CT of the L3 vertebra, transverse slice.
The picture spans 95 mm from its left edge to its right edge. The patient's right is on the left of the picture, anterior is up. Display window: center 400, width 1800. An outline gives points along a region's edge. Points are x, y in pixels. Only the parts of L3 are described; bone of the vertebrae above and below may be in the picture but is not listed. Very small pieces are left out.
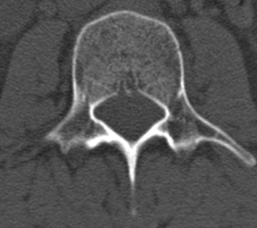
Vertebral body of L3: outline (121, 7) (172, 24) (185, 55) (187, 96) (165, 103) (136, 97) (103, 103) (72, 92) (77, 30).
Right pedicle of L3: outline (73, 91) (83, 96) (103, 101) (95, 112) (100, 120) (78, 120) (60, 123) (69, 109).
Left pedicle of L3: outline (187, 94) (200, 115) (197, 122) (158, 121) (163, 115) (163, 112) (154, 102) (164, 102).
The right transverse process of L3 is at outline (59, 124) (58, 142) (45, 142) (43, 140) (44, 134).
Position of the left transverse process of L3: outline (199, 116) (227, 131) (256, 158) (256, 164) (247, 167) (222, 147) (210, 143) (197, 143).
The right lamina and pars region of L3 is at outline (77, 120) (103, 120) (131, 141) (131, 156) (122, 154) (115, 145) (108, 144) (102, 144) (93, 150) (82, 147) (69, 153) (62, 152) (58, 143) (59, 123).
Position of the left lamina and pars region of L3: outline (156, 121) (198, 122) (198, 146) (190, 153) (175, 153) (163, 139) (155, 138) (143, 147) (138, 156) (131, 157) (131, 141).
Spinous process of L3: outline (125, 156) (138, 156) (136, 192) (134, 196) (130, 191) (130, 184) (127, 177).
Findings: Parts of L3 on this slice: the vertebral body, both pedicles, both transverse processes, both laminae with the pars regions and the spinous process. Widths on this slice: right pedicle about 10 mm, left pedicle about 11 mm. The interpedicular distance on this slice is about 23 mm.